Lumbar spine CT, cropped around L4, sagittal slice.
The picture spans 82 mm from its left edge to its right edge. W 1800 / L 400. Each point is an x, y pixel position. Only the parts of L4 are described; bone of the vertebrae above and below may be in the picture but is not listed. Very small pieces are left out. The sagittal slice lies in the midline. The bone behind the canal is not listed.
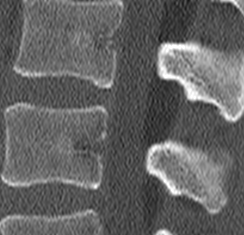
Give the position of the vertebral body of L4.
(43, 145).
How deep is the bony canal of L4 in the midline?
Midline anteroposterior diameter of the bony canal: about 14 mm.